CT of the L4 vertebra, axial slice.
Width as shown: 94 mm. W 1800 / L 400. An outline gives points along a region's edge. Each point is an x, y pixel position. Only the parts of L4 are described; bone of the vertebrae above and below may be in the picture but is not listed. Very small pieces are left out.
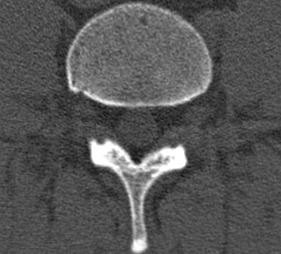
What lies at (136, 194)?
The spinous process of L4.
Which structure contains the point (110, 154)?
The right lamina of L4.
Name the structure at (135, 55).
The vertebral body of L4.
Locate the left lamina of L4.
Outline 180,143 185,145 189,159 186,168 165,175 151,186 137,184 136,163 145,154 165,145 175,146.